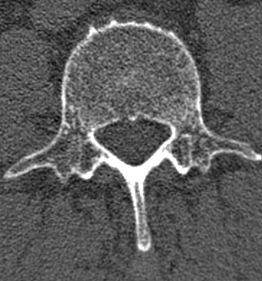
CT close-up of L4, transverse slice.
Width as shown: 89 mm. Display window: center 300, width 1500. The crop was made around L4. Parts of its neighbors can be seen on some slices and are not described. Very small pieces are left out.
Parts of L4 on this slice: the vertebral body, both pedicles, both transverse processes, both laminae with the pars regions and the spinous process.